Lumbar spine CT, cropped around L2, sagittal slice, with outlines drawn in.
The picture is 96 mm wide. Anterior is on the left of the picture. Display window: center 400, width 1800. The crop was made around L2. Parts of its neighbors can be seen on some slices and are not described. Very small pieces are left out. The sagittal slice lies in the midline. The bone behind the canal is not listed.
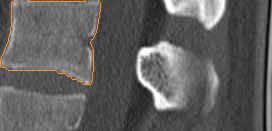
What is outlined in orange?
The vertebral body of L2.